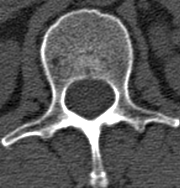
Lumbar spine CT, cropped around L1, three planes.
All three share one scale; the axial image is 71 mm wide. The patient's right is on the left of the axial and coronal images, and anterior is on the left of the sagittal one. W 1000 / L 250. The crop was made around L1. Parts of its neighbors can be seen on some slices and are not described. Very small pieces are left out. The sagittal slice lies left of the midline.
Image 1, axial, parts of L1: the vertebral body, both pedicles, both transverse processes, both laminae with the pars regions and the spinous process.
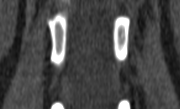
Image 2, coronal, parts of L1: the vertebral body and both pedicles.
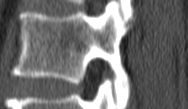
Image 3, sagittal, parts of L1: the vertebral body, the left pedicle, the left superior articular process, the left lamina and pars region and the left inferior articular process.
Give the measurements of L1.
Width of the left pedicle on image 1: about 6 mm. Midline anteroposterior diameter of the bony canal: about 16 mm.